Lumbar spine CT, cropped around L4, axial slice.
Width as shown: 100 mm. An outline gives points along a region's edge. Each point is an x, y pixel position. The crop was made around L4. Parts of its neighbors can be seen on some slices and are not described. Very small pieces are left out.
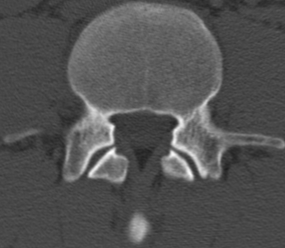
- The slice cuts L4 through the vertebral body, both pedicles, both transverse processes, both superior articular processes and both laminae with the pars regions.
- Widths on this slice: right pedicle about 10 mm, left pedicle about 12 mm.
- The interpedicular distance on this slice is about 24 mm.
Vertebral body of L4: outline (130, 0) (167, 1) (199, 13) (226, 62) (216, 99) (164, 117) (112, 112) (73, 94) (65, 75) (78, 33) (104, 8).
The right pedicle of L4 is at outline (76, 94) (96, 105) (122, 113) (114, 115) (110, 119) (114, 125) (111, 123) (95, 124) (74, 130) (69, 127) (81, 114) (85, 107).
Left pedicle of L4: outline (213, 99) (209, 107) (211, 116) (220, 128) (218, 132) (176, 129) (177, 121) (170, 114) (188, 110).
The right transverse process of L4 is at outline (30, 125) (55, 130) (67, 129) (69, 132) (67, 140) (63, 140) (58, 134) (36, 135) (9, 145) (2, 140) (7, 132) (27, 128).
Position of the left transverse process of L4: outline (222, 128) (278, 135) (284, 138) (284, 149) (284, 151) (253, 146) (225, 148) (219, 139) (219, 130).
Right superior articular process of L4: outline (103, 123) (116, 125) (115, 145) (99, 150) (93, 156) (81, 180) (63, 181) (61, 171) (67, 150) (64, 149) (81, 127).
Left superior articular process of L4: outline (174, 127) (203, 131) (217, 144) (223, 155) (220, 160) (223, 177) (219, 181) (201, 179) (193, 162) (171, 147) (171, 129).
Position of the right lamina and pars region of L4: outline (69, 127) (73, 127) (75, 130) (78, 130) (73, 137) (68, 147) (64, 148) (61, 136) (64, 140) (67, 139) (69, 133) (67, 129).
Position of the left lamina and pars region of L4: outline (219, 131) (220, 142) (224, 147) (227, 148) (227, 152) (224, 155) (220, 154) (220, 150) (217, 147) (217, 145) (204, 134) (204, 132) (217, 132).